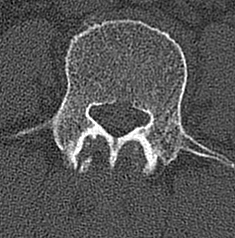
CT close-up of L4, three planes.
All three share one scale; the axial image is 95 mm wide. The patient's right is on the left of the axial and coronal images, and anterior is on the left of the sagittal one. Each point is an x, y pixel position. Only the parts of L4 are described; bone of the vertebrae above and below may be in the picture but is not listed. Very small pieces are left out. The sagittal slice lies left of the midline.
Image 1, axial, parts of L4: vertebral body of L4 at (128, 63); right pedicle of L4 at (72, 108); left pedicle of L4 at (172, 118); right transverse process of L4 at (49, 124); left transverse process of L4 at (189, 144); right superior articular process of L4 at (71, 148); left superior articular process of L4 at (149, 168); right lamina and pars region of L4 at (62, 131); left lamina and pars region of L4 at (159, 143).
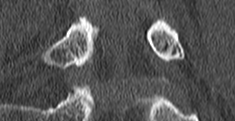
Image 2, coronal, parts of L4: right pedicle of L4 at (75, 47); left pedicle of L4 at (163, 40); right transverse process of L4 at (48, 52); right superior articular process of L4 at (83, 23); right lamina and pars region of L4 at (54, 63).
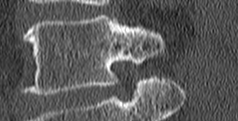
Image 3, sagittal, parts of L4: vertebral body of L4 at (69, 55); left pedicle of L4 at (118, 44); left lamina and pars region of L4 at (143, 44).
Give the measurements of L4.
Summary: On image 1 the right pedicle is about 12 mm wide and the left pedicle about 14 mm. The interpedicular distance on image 1 is about 23 mm.